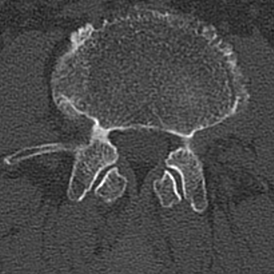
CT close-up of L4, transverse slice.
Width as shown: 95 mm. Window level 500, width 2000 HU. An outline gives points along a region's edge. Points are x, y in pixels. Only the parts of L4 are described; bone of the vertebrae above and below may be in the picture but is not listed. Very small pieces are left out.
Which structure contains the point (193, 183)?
The left superior articular process of L4.
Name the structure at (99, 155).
The right superior articular process of L4.
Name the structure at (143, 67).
The vertebral body of L4.
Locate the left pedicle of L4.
Outline 196,131 193,140 195,146 194,152 188,149 178,148 182,142 174,135 175,133.